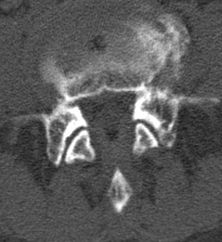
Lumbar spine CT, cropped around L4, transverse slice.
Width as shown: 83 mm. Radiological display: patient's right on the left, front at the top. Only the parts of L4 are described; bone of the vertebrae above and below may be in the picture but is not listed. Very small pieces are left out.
Of L4, the slice shows both laminae, both inferior articular processes and the spinous process.